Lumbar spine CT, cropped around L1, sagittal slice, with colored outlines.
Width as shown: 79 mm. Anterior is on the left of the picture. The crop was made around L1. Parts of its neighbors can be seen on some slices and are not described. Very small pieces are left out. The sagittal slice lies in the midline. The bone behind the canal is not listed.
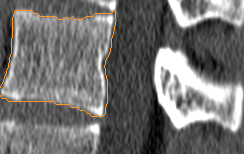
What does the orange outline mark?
The vertebral body of L1.